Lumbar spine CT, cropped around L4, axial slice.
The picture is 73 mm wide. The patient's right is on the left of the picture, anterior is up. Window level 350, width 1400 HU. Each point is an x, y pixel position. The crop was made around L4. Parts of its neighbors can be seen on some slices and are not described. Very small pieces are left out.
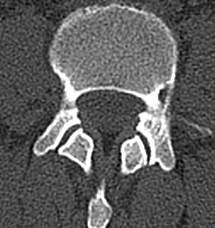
Of L4, the slice shows the vertebral body, both pedicles, the left transverse process, both superior articular processes and the left lamina and pars region. Width of the left pedicle on this slice: about 8 mm.
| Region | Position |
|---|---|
| vertebral body of L4 | (116, 47) |
| right pedicle of L4 | (69, 97) |
| left pedicle of L4 | (158, 102) |
| left transverse process of L4 | (204, 130) |
| right superior articular process of L4 | (66, 118) |
| left superior articular process of L4 | (161, 151) |
| left lamina and pars region of L4 | (164, 119) |